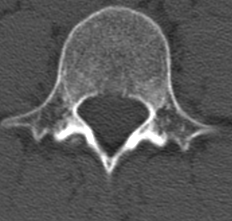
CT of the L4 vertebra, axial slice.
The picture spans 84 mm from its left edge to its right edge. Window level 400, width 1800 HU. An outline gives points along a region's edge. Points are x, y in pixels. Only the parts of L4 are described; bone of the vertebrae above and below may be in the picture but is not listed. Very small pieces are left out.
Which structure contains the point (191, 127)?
The left transverse process of L4.
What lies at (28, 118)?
The right transverse process of L4.
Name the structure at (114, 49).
The vertebral body of L4.
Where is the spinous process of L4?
Outline 108,162 118,163 110,183 105,179 102,168 102,163.
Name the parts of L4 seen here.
The vertebral body, both pedicles, both transverse processes, both laminae with the pars regions and the spinous process.
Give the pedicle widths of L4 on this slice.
Widths on this slice: right pedicle about 12 mm, left pedicle about 11 mm.